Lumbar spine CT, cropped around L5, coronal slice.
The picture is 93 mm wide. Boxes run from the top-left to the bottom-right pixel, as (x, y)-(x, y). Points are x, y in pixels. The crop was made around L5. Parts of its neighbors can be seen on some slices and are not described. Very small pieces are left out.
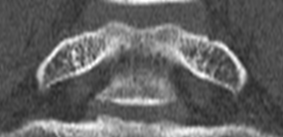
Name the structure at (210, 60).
The left pedicle of L5.
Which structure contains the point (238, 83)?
The left transverse process of L5.
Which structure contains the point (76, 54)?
The right pedicle of L5.
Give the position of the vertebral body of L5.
Box (93, 20)-(193, 106).
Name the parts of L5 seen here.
The vertebral body, both pedicles and both transverse processes.